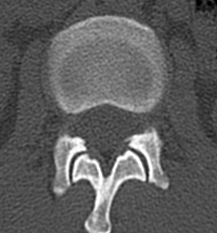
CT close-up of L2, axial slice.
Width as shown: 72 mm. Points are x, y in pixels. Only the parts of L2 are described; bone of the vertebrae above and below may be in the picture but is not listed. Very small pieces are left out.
Vertebral body of L2: (114, 60).
Position of the right superior articular process of L2: (67, 147).
Position of the left superior articular process of L2: (148, 144).
The slice cuts L2 through the vertebral body and both superior articular processes.